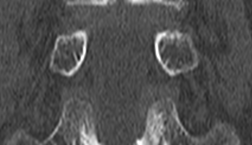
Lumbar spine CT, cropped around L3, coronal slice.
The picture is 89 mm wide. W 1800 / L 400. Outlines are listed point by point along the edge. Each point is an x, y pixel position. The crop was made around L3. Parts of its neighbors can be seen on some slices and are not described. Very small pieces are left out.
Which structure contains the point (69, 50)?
The right pedicle of L3.
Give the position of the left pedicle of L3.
Outline 168,27 192,36 201,56 194,72 172,78 155,61 154,33.
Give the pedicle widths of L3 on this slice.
Widths on this slice: right pedicle about 13 mm, left pedicle about 16 mm.